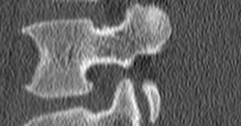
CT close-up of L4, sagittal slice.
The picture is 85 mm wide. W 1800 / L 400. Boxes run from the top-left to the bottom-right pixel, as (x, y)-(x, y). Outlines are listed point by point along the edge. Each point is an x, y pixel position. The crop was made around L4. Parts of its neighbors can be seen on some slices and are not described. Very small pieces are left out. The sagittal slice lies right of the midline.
Of L4, the slice shows the vertebral body, the right pedicle, the right superior articular process, the right lamina and pars region and the right inferior articular process.
{"vertebral body of L4": "box (19, 17)-(100, 99)", "right pedicle of L4": "box (92, 25)-(120, 65)", "right superior articular process of L4": "box (120, 2)-(172, 52)", "right lamina and pars region of L4": "outline (120, 24) (134, 43) (144, 45) (157, 52) (155, 55) (141, 55) (129, 69) (121, 68) (118, 65)", "right inferior articular process of L4": "box (141, 83)-(162, 124)"}